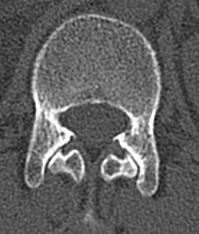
CT of the L1 vertebra, transverse slice.
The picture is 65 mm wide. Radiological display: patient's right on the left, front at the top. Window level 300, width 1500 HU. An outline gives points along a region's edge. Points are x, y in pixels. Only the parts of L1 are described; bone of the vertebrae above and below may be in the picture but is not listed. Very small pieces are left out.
Vertebral body of L1: outline 84,13 123,19 152,42 163,78 157,114 126,114 106,104 64,112 34,106 35,54 56,26.
The right pedicle of L1 is at outline 37,105 64,111 60,116 60,126 32,129.
The left pedicle of L1 is at outline 139,113 156,114 154,132 128,130 127,114.
Right superior articular process of L1: outline 60,129 71,130 69,143 49,160 43,182 38,187 28,187 24,182 28,151 40,136.
The left superior articular process of L1 is at outline 120,133 143,138 155,153 160,163 160,181 158,190 152,196 139,192 136,186 138,167 134,159 120,147.
The right lamina and pars region of L1 is at outline 61,125 67,129 61,129 54,133 41,136 32,145 28,151 29,137 32,133 32,129 37,127 50,127.
Left lamina and pars region of L1: outline 127,130 148,130 154,132 160,163 155,154 142,138 134,134 121,134.
Findings: Of L1, the slice shows the vertebral body, both pedicles, both superior articular processes and both laminae with the pars regions. On this slice the right pedicle is about 8 mm wide and the left pedicle about 9 mm. The interpedicular distance on this slice is about 22 mm.